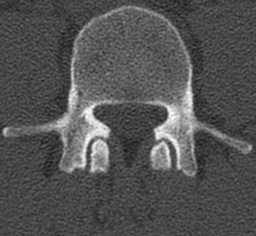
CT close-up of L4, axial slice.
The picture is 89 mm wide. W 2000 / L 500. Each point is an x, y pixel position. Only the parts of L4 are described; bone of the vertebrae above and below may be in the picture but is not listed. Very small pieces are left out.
The slice cuts L4 through the vertebral body, both pedicles, both transverse processes, both superior articular processes and both laminae with the pars regions. On this slice the right pedicle is about 10 mm wide and the left pedicle about 9 mm. On this slice the pedicles lie about 26 mm apart.
Vertebral body of L4: (126, 55).
The right pedicle of L4 is at (77, 106).
Position of the left pedicle of L4: (182, 108).
Position of the right transverse process of L4: (17, 131).
The left transverse process of L4 is at (241, 145).
Right superior articular process of L4: (74, 158).
Position of the left superior articular process of L4: (185, 158).
Right lamina and pars region of L4: (72, 125).
Left lamina and pars region of L4: (187, 126).